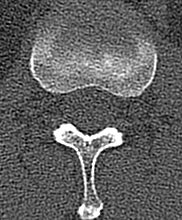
CT close-up of L1, transverse slice.
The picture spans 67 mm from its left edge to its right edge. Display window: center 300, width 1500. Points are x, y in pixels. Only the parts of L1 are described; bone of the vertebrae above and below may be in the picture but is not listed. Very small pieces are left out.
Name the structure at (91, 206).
The spinous process of L1.
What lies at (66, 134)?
The right lamina of L1.
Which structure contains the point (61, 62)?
The vertebral body of L1.
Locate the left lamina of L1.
(109, 137).
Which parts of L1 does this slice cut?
The vertebral body, both laminae and the spinous process.